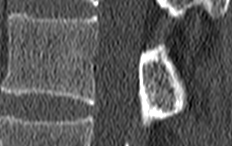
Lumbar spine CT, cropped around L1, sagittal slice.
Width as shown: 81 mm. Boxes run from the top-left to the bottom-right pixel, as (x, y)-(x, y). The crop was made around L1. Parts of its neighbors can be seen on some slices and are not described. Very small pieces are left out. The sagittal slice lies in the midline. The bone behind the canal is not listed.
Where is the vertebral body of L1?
Box (0, 13)-(100, 107).
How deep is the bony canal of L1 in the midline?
The bony canal measures about 16 mm from front to back in the midline.